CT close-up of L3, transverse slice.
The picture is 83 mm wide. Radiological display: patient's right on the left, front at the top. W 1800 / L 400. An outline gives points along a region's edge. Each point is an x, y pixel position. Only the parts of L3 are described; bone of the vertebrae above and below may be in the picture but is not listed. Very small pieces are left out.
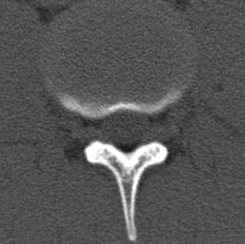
The slice cuts L3 through the vertebral body, both laminae and the spinous process.
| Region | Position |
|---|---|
| vertebral body of L3 | outline (184, 85) (187, 86) (175, 105) (153, 115) (119, 111) (104, 118) (89, 119) (67, 111) (56, 96) (56, 91) (66, 90) (92, 100) (144, 101) (164, 94) (173, 86) |
| right lamina of L3 | outline (94, 140) (114, 144) (126, 153) (127, 175) (114, 176) (105, 167) (91, 165) (85, 160) (84, 147) |
| left lamina of L3 | outline (156, 140) (168, 147) (166, 162) (151, 167) (142, 174) (127, 175) (126, 154) (141, 144) |
| spinous process of L3 | outline (133, 174) (142, 174) (136, 203) (137, 240) (131, 242) (125, 232) (120, 197) (114, 176) |